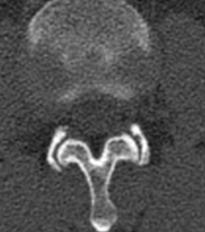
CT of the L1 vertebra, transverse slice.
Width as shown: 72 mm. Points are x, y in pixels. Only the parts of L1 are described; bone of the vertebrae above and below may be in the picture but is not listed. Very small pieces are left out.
The slice cuts L1 through both laminae, both inferior articular processes and the spinous process.
{"right lamina of L1": "(82, 157)", "left lamina of L1": "(111, 154)", "right inferior articular process of L1": "(63, 154)", "left inferior articular process of L1": "(129, 146)", "spinous process of L1": "(103, 217)"}